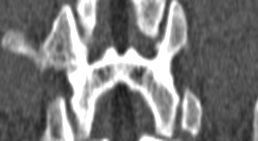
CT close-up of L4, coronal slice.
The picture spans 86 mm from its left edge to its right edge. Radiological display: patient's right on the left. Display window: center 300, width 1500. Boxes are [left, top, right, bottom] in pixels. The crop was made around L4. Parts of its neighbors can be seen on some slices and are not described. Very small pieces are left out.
The right transverse process of L4 is at box [0, 32, 36, 59].
The right superior articular process of L4 is at box [52, 5, 87, 44].
The left superior articular process of L4 is at box [160, 0, 188, 50].
Position of the right lamina and pars region of L4: box [31, 30, 123, 110].
Left lamina and pars region of L4: box [123, 40, 189, 109].
Right inferior articular process of L4: box [69, 95, 96, 140].
Left inferior articular process of L4: box [149, 88, 181, 140].
- Parts of L4 on this slice: the right transverse process, both superior articular processes, both laminae with the pars regions and both inferior articular processes.